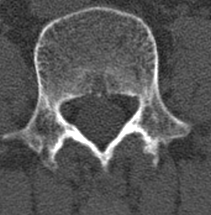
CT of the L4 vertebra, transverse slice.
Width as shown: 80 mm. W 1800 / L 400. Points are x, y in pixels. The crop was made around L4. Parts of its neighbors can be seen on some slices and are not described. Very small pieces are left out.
Parts of L4 on this slice: the vertebral body, both pedicles, both transverse processes, both superior articular processes and both laminae with the pars regions. The interpedicular distance on this slice is about 29 mm.
Vertebral body of L4: (98, 50).
Right pedicle of L4: (47, 110).
The left pedicle of L4 is at (151, 104).
Position of the right transverse process of L4: (26, 135).
The left transverse process of L4 is at (178, 128).
The right superior articular process of L4 is at (52, 152).
Position of the left superior articular process of L4: (150, 146).
Position of the right lamina and pars region of L4: (53, 134).
Position of the left lamina and pars region of L4: (143, 126).